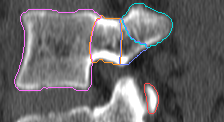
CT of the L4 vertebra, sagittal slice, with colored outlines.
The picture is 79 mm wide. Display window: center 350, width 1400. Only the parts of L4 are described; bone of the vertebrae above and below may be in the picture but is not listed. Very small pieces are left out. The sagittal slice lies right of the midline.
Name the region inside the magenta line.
The vertebral body of L4.
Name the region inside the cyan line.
The right superior articular process of L4.
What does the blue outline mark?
The right lamina and pars region of L4.
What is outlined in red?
The right inferior articular process of L4.
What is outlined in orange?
The right pedicle of L4.